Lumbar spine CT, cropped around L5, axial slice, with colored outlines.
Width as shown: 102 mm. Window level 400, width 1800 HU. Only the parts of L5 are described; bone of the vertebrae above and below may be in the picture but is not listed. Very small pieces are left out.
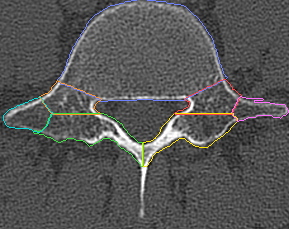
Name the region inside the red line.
The left pedicle of L5.
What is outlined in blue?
The vertebral body of L5.
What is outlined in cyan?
The right transverse process of L5.
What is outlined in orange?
The right pedicle of L5.
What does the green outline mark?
The right lamina and pars region of L5.
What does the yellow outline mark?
The left lamina and pars region of L5.
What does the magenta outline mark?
The left transverse process of L5.